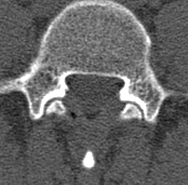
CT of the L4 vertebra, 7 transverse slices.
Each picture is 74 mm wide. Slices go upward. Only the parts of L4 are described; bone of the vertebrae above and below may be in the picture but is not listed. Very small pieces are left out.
Image 1, axial, parts of L4: both inferior articular processes and the spinous process.
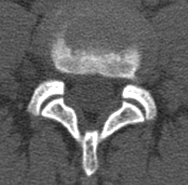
Image 2, axial, parts of L4: both laminae, both inferior articular processes and the spinous process.
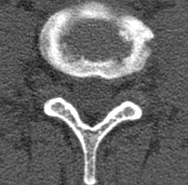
Image 3, axial, parts of L4: the vertebral body, both laminae, the left inferior articular process and the spinous process.
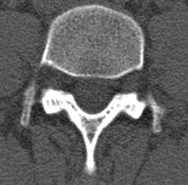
Image 4, axial, parts of L4: the vertebral body, both laminae and the spinous process.
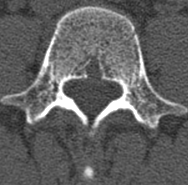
Image 5, axial, parts of L4: the vertebral body, both pedicles, both transverse processes, both superior articular processes and both laminae with the pars regions.
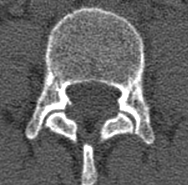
Image 6, axial, parts of L4: the vertebral body, both pedicles and both superior articular processes.
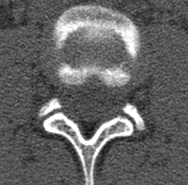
Image 7, axial, parts of L4: the vertebral body and both superior articular processes.
- Widths on image 5: right pedicle about 12 mm, left pedicle about 11 mm.
- On image 5 the pedicles lie about 23 mm apart.
- The bony canal measures about 15 mm from front to back in the midline.
- The vertebral body measures about 40 mm across at its waist and 27 mm from front to back.